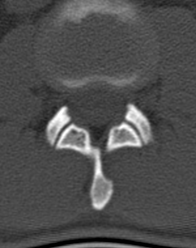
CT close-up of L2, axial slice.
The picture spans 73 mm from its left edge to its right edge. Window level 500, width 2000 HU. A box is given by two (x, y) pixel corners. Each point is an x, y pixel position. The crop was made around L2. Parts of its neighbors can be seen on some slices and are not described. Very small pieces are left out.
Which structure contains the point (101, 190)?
The spinous process of L2.
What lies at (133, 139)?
The left inferior articular process of L2.
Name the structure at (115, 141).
The left lamina of L2.
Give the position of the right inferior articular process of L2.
Box (56, 123)-(76, 150).
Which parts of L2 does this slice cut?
Both laminae, both inferior articular processes and the spinous process.